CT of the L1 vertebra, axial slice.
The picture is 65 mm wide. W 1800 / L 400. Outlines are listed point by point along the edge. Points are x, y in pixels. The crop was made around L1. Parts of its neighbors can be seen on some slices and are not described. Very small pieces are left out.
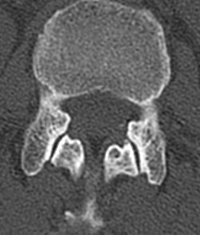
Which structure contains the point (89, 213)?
The spinous process of L1.
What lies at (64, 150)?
The right inferior articular process of L1.
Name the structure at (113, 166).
The left lamina of L1.
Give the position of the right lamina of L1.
Outline 78,140 83,143 85,164 82,175 73,177 66,167.